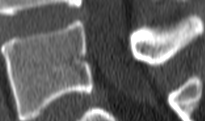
CT close-up of L5, sagittal slice.
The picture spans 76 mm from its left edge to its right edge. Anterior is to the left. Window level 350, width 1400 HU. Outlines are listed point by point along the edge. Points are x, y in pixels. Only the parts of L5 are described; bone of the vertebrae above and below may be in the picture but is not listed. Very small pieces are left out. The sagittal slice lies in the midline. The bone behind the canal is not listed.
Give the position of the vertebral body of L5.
Outline 77,19 86,26 97,88 67,93 36,120 17,120 0,47 12,37 47,34.